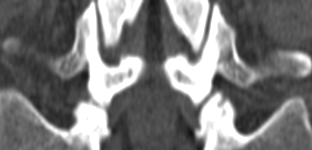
CT close-up of L5, coronal slice.
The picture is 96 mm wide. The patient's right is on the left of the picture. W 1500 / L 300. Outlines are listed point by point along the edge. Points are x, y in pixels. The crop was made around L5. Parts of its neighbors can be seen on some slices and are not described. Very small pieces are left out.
Findings: The slice cuts L5 through both transverse processes, both superior articular processes and both laminae with the pars regions.
The right transverse process of L5 appears in 2 pieces: outline (10, 34) (21, 36) (30, 43) (31, 52) (7, 54) (1, 41); outline (37, 50) (41, 53) (48, 53) (52, 57) (53, 63) (47, 67) (44, 62) (39, 62) (36, 54).
Left transverse process of L5: outline (276, 49) (295, 49) (310, 54) (311, 71) (309, 76) (303, 80) (263, 79) (247, 73) (253, 64) (268, 62).
Position of the right superior articular process of L5: outline (88, 0) (96, 2) (99, 42) (102, 47) (76, 48) (73, 44) (73, 19) (83, 13).
The left superior articular process of L5 is at outline (212, 2) (221, 3) (221, 13) (239, 35) (233, 51) (203, 51).
The right lamina and pars region of L5 is at outline (74, 44) (77, 48) (103, 47) (101, 55) (113, 67) (116, 65) (115, 59) (123, 55) (147, 54) (152, 68) (140, 76) (138, 85) (119, 93) (115, 100) (91, 100) (84, 89) (83, 74) (76, 80) (61, 80) (48, 68) (52, 57) (62, 55).
Position of the left lamina and pars region of L5: outline (235, 47) (253, 64) (247, 72) (263, 78) (250, 90) (233, 87) (220, 76) (207, 100) (190, 100) (168, 90) (164, 73) (152, 68) (152, 63) (156, 66) (164, 60) (166, 54) (188, 54) (194, 60) (202, 51) (232, 51).